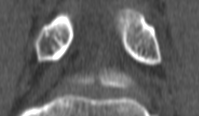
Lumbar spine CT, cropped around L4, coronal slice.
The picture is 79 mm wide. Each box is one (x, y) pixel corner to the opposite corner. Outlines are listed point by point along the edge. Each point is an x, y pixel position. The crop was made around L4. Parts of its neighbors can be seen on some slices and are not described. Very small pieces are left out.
The vertebral body of L4 appears in 2 pieces: box (70, 69) to (136, 92); outline 120,9 136,9 138,12 145,14 135,14 126,18 124,21 129,23 120,24 115,29 112,20 116,19 115,12.
Position of the right pedicle of L4: box (35, 13) to (74, 62).
Left pedicle of L4: box (116, 14) to (162, 65).
- Of L4, the slice shows the vertebral body and both pedicles.
- Widths on this slice: right pedicle about 13 mm, left pedicle about 15 mm.
- On this slice the pedicles lie about 20 mm apart.